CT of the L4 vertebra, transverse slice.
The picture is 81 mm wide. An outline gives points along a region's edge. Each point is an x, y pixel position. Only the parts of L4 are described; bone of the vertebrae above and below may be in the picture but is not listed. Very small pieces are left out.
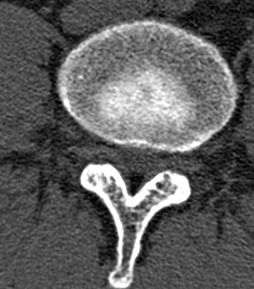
The slice cuts L4 through the vertebral body, both laminae and the spinous process.
{"vertebral body of L4": "outline 121,20 163,20 192,30 229,60 239,104 231,122 201,148 166,154 112,145 82,130 63,109 55,90 59,63 85,36", "right lamina of L4": "outline 94,160 106,160 119,168 130,191 135,192 133,207 102,204 94,194 81,188 78,173 87,162", "left lamina of L4": "outline 163,167 177,167 189,176 195,186 191,198 163,211 133,207 134,191", "spinous process of L4": "outline 105,203 162,210 148,225 143,235 143,251 137,260 134,282 129,288 111,288 108,286 108,272 117,261 117,233"}